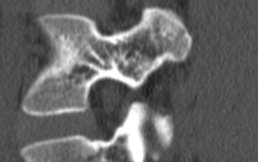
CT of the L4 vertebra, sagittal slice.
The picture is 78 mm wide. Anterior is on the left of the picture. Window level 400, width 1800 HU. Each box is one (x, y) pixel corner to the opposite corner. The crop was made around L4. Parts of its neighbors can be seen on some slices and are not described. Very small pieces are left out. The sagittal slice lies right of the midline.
The slice cuts L4 through the vertebral body, the right pedicle, the right superior articular process, the right lamina and pars region and the right inferior articular process.
The vertebral body of L4 is at box (21, 14) to (101, 118).
Right pedicle of L4: box (93, 30) to (129, 84).
Position of the right superior articular process of L4: box (131, 5) to (193, 63).
Position of the right lamina and pars region of L4: box (126, 29) to (164, 89).
Position of the right inferior articular process of L4: box (151, 111) to (173, 151).